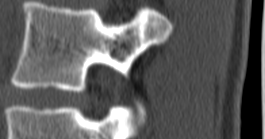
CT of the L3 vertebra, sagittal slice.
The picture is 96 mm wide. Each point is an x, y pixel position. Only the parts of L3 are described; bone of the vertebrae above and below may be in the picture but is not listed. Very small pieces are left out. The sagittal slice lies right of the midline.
- Parts of L3 on this slice: the vertebral body, the right pedicle, the right superior articular process, the right lamina and pars region and the right inferior articular process.
Vertebral body of L3: (58, 47).
Right pedicle of L3: (107, 47).
Position of the right superior articular process of L3: (150, 25).
Position of the right lamina and pars region of L3: (130, 49).
The right inferior articular process of L3 is at (140, 108).